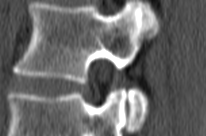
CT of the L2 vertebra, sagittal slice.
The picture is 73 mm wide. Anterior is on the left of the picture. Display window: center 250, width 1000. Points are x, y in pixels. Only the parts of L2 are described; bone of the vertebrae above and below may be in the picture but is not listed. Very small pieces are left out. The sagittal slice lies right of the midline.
{"vertebral body of L2": "(58, 48)", "right pedicle of L2": "(101, 38)", "right superior articular process of L2": "(137, 21)", "right lamina and pars region of L2": "(124, 51)", "right inferior articular process of L2": "(138, 111)"}
Parts of L2 on this slice: the vertebral body, the right pedicle, the right superior articular process, the right lamina and pars region and the right inferior articular process.